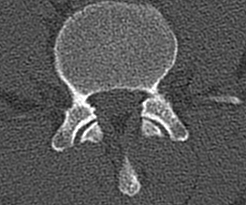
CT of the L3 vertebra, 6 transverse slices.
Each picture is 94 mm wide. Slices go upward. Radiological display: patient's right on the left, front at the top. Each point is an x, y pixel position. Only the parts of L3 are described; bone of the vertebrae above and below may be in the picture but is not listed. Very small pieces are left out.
Image 1, axial, parts of L3: right inferior articular process of L3 at (92, 133); left inferior articular process of L3 at (150, 129); spinous process of L3 at (129, 183).
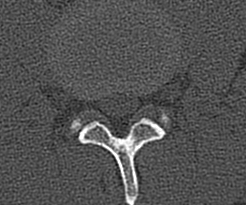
Image 2, axial, parts of L3: right lamina of L3 at (103, 137); left lamina of L3 at (139, 135); right inferior articular process of L3 at (86, 135); left inferior articular process of L3 at (157, 131); spinous process of L3 at (125, 160).
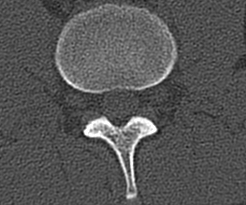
Image 3, axial, parts of L3: vertebral body of L3 at (111, 47); right lamina of L3 at (102, 128); left lamina of L3 at (138, 127); spinous process of L3 at (125, 154).
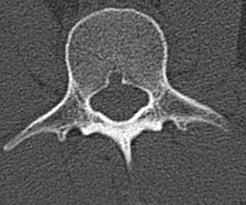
Image 4, axial, parts of L3: vertebral body of L3 at (109, 47); right pedicle of L3 at (72, 98); left pedicle of L3 at (163, 95); right transverse process of L3 at (43, 124); left transverse process of L3 at (198, 112); right lamina and pars region of L3 at (87, 120); left lamina and pars region of L3 at (152, 119); spinous process of L3 at (125, 146).
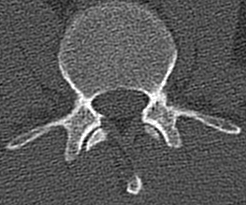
Image 5, axial, parts of L3: vertebral body of L3 at (115, 45); right pedicle of L3 at (81, 101); left pedicle of L3 at (159, 97); right transverse process of L3 at (23, 139); left transverse process of L3 at (220, 124); right superior articular process of L3 at (89, 120); left superior articular process of L3 at (152, 115); right lamina and pars region of L3 at (67, 121); left lamina and pars region of L3 at (173, 112).
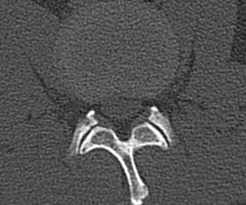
Image 6, axial, parts of L3: right superior articular process of L3 at (82, 128); left superior articular process of L3 at (155, 116).
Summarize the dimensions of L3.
Widths on image 4: right pedicle about 10 mm, left pedicle about 10 mm. The interpedicular distance on image 4 is about 21 mm. Midline anteroposterior diameter of the bony canal: about 12 mm. The body is about 40 mm wide and 31 mm deep at mid-height.